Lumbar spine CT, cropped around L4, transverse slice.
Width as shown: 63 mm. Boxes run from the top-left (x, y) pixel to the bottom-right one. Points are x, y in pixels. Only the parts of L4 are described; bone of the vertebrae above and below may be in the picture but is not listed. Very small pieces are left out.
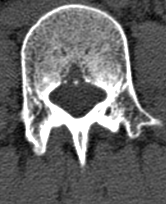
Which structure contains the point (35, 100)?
The right pedicle of L4.
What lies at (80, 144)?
The spinous process of L4.
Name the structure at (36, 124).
The right lamina and pars region of L4.
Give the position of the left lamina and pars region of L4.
Box (81, 107) to (143, 140).
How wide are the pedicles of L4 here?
Widths on this slice: right pedicle about 10 mm, left pedicle about 10 mm.